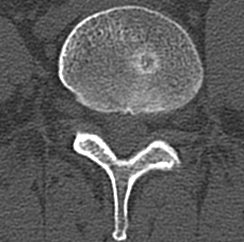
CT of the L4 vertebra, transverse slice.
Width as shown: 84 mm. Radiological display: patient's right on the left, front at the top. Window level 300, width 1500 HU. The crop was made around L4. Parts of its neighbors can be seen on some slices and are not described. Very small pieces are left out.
Findings: Of L4, the slice shows the vertebral body, both laminae and the spinous process.